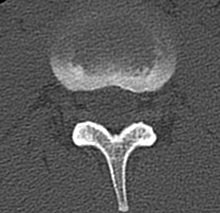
CT of the L3 vertebra, axial slice.
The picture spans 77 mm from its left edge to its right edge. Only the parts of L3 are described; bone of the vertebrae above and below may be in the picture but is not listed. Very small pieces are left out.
The slice cuts L3 through the vertebral body, both laminae and the spinous process.